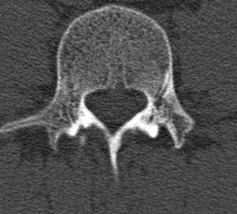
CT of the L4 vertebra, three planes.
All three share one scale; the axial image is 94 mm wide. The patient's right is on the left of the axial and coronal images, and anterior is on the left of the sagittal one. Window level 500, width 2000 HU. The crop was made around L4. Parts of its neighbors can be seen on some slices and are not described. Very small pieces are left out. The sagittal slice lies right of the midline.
Image 1, axial, parts of L4: the vertebral body, both pedicles, both transverse processes, both laminae with the pars regions and the spinous process.
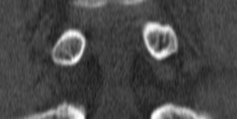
Image 2, coronal, parts of L4: both pedicles.
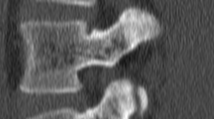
Image 3, sagittal, parts of L4: the vertebral body, the right pedicle, the right superior articular process, the right lamina and pars region and the right inferior articular process.
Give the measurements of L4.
Summary: Widths on image 1: right pedicle about 13 mm, left pedicle about 12 mm. On image 1 the pedicles lie about 23 mm apart. Midline anteroposterior diameter of the bony canal: about 15 mm.